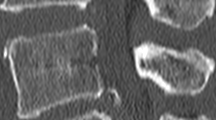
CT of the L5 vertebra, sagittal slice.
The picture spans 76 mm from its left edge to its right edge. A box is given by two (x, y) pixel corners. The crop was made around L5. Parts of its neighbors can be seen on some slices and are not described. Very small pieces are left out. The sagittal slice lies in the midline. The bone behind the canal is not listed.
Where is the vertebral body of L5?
Box (1, 24)-(104, 119).
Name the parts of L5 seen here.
The vertebral body.
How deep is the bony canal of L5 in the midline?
Midline anteroposterior diameter of the bony canal: about 12 mm.